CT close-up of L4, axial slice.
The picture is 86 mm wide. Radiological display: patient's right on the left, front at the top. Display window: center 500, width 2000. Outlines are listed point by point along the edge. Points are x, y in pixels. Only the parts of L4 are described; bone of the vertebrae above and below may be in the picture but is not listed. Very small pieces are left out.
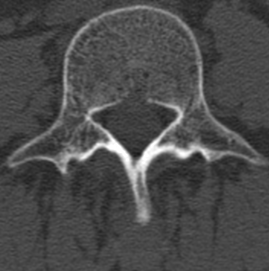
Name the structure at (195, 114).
The left pedicle of L4.
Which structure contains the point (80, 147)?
The right lamina and pars region of L4.
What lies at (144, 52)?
The vertebral body of L4.
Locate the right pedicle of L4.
Outline 63,100 99,109 92,120 106,130 54,136 52,127.
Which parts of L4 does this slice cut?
The vertebral body, both pedicles, both transverse processes, both laminae with the pars regions and the spinous process.
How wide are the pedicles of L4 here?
Widths on this slice: right pedicle about 11 mm, left pedicle about 11 mm.